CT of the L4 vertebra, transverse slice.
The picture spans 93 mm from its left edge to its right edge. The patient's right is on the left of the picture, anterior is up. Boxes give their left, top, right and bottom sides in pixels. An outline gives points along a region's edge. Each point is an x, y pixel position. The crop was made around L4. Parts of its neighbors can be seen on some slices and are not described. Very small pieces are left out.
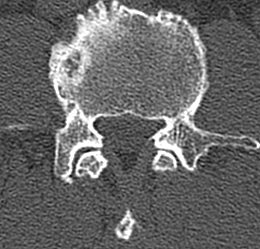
Parts of L4 on this slice: the vertebral body, both pedicles, both transverse processes, both superior articular processes and the left lamina and pars region.
The vertebral body of L4 is at box left=49, top=1, right=209, bottom=121.
Right pedicle of L4: box left=60, top=102, right=98, bottom=128.
The left pedicle of L4 is at box left=161, top=106, right=203, bottom=131.
Right transverse process of L4: box left=6, top=122, right=31, bottom=131.
Left transverse process of L4: box left=199, top=131, right=259, bottom=151.
Right superior articular process of L4: box left=53, top=127, right=103, bottom=184.
The left superior articular process of L4 is at box left=151, top=127, right=202, bottom=173.
Position of the left lamina and pars region of L4: outline (179, 131) (181, 131) (182, 130) (185, 131) (200, 131) (199, 137) (203, 142) (204, 147) (208, 150) (208, 153) (202, 157) (202, 154) (200, 152) (197, 139) (186, 133).